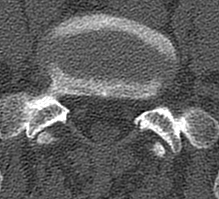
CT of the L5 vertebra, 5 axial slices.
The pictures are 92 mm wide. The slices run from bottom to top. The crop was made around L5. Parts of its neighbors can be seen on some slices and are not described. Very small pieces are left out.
Image 1, axial, parts of L5: the vertebral body and both inferior articular processes.
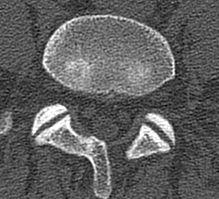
Image 2, axial, parts of L5: the vertebral body, both laminae, both inferior articular processes and the spinous process.
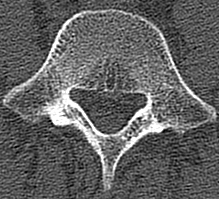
Image 3, axial, parts of L5: the vertebral body, both pedicles, both transverse processes, both laminae with the pars regions and the spinous process.
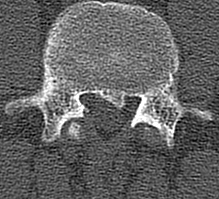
Image 4, axial, parts of L5: the vertebral body, both pedicles, both transverse processes, both superior articular processes and both laminae with the pars regions.
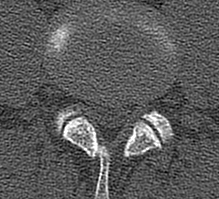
Image 5, axial, parts of L5: both superior articular processes.
Summary: The bony canal measures about 18 mm from front to back in the midline. The vertebral body measures about 57 mm across at its waist and 34 mm from front to back.